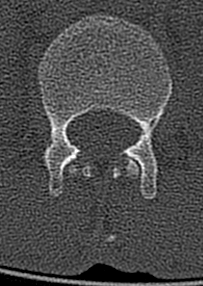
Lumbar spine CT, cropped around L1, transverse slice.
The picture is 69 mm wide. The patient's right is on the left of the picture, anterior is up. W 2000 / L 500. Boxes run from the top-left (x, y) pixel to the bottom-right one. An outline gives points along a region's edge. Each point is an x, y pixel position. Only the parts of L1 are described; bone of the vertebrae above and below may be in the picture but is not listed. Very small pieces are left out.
Of L1, the slice shows the vertebral body, both pedicles, both superior articular processes and the right lamina and pars region.
Position of the vertebral body of L1: box (36, 13) to (174, 125).
The right pedicle of L1 is at box (49, 121) to (69, 140).
Left pedicle of L1: box (139, 124) to (155, 142).
Right superior articular process of L1: box (45, 139) to (78, 198).
The left superior articular process of L1 is at box (124, 138) to (158, 200).
Position of the right lamina and pars region of L1: outline 67,137 68,139 63,141 52,152 47,158 46,162 43,158 44,149 50,141 58,138 65,138.